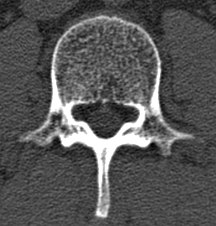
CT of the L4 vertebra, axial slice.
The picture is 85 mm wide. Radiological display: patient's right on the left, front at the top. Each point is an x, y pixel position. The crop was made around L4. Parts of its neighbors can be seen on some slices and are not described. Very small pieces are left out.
Of L4, the slice shows the vertebral body, both pedicles, both transverse processes, both laminae with the pars regions and the spinous process. Width of the left pedicle on this slice: about 10 mm.
Vertebral body of L4: (103, 59).
Position of the right pedicle of L4: (59, 111).
Left pedicle of L4: (151, 113).
Position of the right transverse process of L4: (32, 136).
Position of the left transverse process of L4: (176, 135).
The right lamina and pars region of L4 is at (78, 132).
The left lamina and pars region of L4 is at (141, 136).
Position of the spinous process of L4: (103, 192).